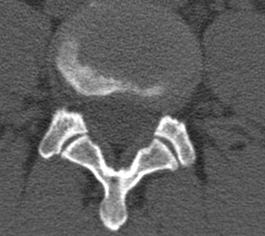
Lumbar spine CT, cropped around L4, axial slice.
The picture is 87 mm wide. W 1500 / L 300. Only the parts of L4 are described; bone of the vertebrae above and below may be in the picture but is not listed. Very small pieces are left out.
Parts of L4 on this slice: both laminae, both inferior articular processes and the spinous process.